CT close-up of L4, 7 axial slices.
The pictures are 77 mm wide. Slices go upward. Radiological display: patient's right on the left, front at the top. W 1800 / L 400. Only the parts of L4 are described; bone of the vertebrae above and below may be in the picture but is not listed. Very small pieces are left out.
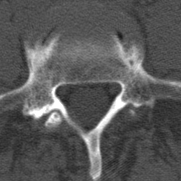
Image 1, axial, parts of L4: the right inferior articular process.
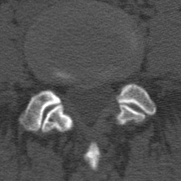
Image 2, axial, parts of L4: the right lamina, both inferior articular processes and the spinous process.
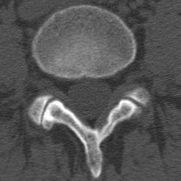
Image 3, axial, parts of L4: the vertebral body, both laminae, both inferior articular processes and the spinous process.
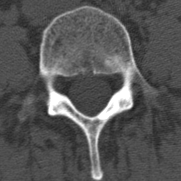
Image 4, axial, parts of L4: the vertebral body, both pedicles, the left transverse process, both laminae with the pars regions and the spinous process.
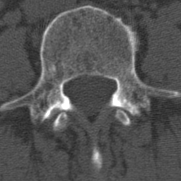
Image 5, axial, parts of L4: the vertebral body, both pedicles, both transverse processes, both superior articular processes, both laminae with the pars regions and the spinous process.
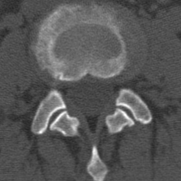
Image 6, axial, parts of L4: the vertebral body and both superior articular processes.
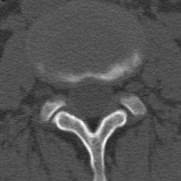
Image 7, axial, parts of L4: both superior articular processes.
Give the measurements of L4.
Summary: On image 5 the right pedicle is about 11 mm wide and the left pedicle about 10 mm. On image 5 the pedicles lie about 22 mm apart. The bony canal measures about 16 mm from front to back in the midline. The body is about 41 mm wide and 30 mm deep at mid-height.